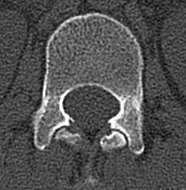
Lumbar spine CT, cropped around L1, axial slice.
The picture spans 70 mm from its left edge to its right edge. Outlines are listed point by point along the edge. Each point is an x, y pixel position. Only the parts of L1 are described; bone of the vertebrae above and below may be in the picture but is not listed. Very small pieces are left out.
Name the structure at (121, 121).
The left superior articular process of L1.
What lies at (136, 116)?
The left lamina and pars region of L1.
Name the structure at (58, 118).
The right superior articular process of L1.
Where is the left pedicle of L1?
Outline (131, 94) (143, 95) (142, 110) (120, 109) (115, 97).
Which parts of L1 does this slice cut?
The vertebral body, both pedicles, both superior articular processes and both laminae with the pars regions.